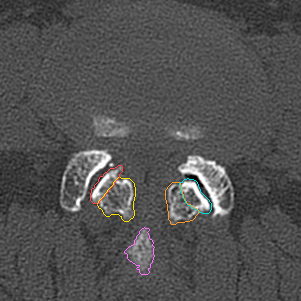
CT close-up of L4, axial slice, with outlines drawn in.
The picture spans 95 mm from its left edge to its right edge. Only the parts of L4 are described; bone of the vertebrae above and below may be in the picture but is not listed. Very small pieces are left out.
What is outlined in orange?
The left lamina of L4.
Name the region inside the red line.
The right inferior articular process of L4.
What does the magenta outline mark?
The spinous process of L4.
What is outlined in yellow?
The right lamina of L4.
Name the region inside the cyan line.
The left inferior articular process of L4.